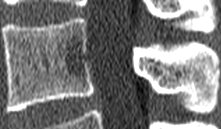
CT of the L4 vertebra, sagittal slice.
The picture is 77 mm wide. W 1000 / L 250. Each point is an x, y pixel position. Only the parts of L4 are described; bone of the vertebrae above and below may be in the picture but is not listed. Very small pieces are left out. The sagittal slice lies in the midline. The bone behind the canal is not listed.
Of L4, the slice shows the vertebral body. Body height: about 32 mm anterior, 26 mm central, 29 mm posterior. The bony canal measures about 16 mm from front to back in the midline.
The vertebral body of L4 is at (44, 64).